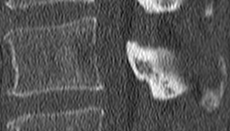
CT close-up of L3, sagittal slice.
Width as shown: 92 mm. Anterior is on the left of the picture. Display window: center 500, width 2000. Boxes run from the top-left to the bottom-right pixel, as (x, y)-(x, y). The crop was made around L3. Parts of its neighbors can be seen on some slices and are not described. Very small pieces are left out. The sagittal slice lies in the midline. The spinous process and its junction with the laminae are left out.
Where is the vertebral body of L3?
Box (3, 15)-(105, 98).
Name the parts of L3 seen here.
The vertebral body.
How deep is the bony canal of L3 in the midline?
Midline anteroposterior diameter of the bony canal: about 12 mm.